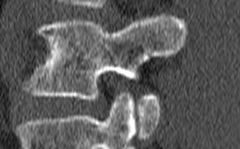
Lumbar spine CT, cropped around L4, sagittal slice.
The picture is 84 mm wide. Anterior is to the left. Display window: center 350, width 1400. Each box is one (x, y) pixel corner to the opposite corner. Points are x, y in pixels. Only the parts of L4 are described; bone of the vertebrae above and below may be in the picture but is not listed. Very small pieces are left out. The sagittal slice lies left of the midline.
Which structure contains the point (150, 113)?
The left inferior articular process of L4.
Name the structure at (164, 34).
The left superior articular process of L4.
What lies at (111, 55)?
The left pedicle of L4.
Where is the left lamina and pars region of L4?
Box (122, 27) to (158, 80); box (138, 91) to (161, 104).